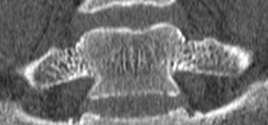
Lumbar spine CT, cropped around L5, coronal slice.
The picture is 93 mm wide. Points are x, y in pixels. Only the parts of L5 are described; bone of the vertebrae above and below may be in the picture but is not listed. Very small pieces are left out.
Parts of L5 on this slice: the vertebral body, both pedicles and both transverse processes.
{"vertebral body of L5": "(121, 61)", "right pedicle of L5": "(60, 65)", "left pedicle of L5": "(200, 56)", "right transverse process of L5": "(29, 71)", "left transverse process of L5": "(235, 58)"}